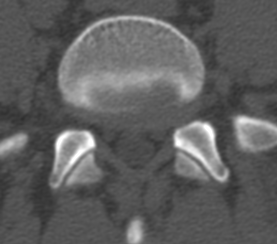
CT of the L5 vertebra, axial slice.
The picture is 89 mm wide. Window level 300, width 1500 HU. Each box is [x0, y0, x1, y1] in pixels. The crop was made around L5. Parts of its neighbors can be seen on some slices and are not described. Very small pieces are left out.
The slice cuts L5 through the vertebral body and both inferior articular processes.
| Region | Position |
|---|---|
| vertebral body of L5 | box [58, 16, 205, 105] |
| right inferior articular process of L5 | box [66, 153, 95, 187] |
| left inferior articular process of L5 | box [176, 153, 208, 181] |